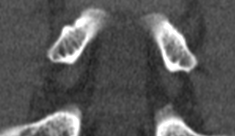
Lumbar spine CT, cropped around L4, coronal slice.
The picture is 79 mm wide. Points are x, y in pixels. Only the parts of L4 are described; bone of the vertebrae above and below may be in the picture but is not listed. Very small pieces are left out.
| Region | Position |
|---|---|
| vertebral body of L4 | (98, 17); (154, 19) |
| right pedicle of L4 | (73, 38) |
| left pedicle of L4 | (176, 55) |
The slice cuts L4 through the vertebral body and both pedicles. On this slice the right pedicle is about 11 mm wide and the left pedicle about 11 mm.